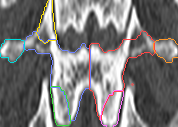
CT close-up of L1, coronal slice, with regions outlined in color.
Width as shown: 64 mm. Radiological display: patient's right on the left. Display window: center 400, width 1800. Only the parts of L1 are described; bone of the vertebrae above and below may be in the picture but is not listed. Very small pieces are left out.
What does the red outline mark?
The left lamina and pars region of L1.
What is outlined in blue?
The right lamina and pars region of L1.
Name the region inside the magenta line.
The left inferior articular process of L1.
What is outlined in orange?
The left transverse process of L1.
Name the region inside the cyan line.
The right transverse process of L1.
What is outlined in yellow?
The right superior articular process of L1.
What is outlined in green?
The right inferior articular process of L1.